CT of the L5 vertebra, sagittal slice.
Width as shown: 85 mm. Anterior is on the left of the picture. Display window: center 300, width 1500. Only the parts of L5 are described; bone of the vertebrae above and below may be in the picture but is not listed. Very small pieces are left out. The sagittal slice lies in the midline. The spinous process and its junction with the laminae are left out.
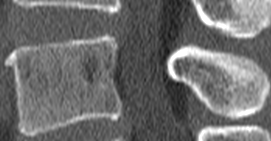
Of L5, the slice shows the vertebral body.